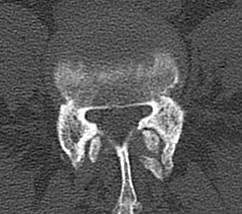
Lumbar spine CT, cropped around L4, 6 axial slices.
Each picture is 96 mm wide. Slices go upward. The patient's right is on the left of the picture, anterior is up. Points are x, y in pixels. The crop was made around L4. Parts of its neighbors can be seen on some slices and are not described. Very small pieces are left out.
Image 1, axial, parts of L4: right inferior articular process of L4 at (95, 146); left inferior articular process of L4 at (151, 139).
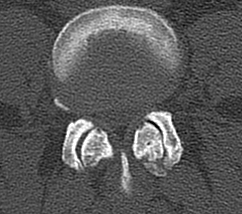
Image 2, axial, parts of L4: vertebral body of L4 at (82, 32); right lamina of L4 at (104, 150); left lamina of L4 at (139, 148); right inferior articular process of L4 at (89, 144); left inferior articular process of L4 at (154, 138); spinous process of L4 at (127, 181).
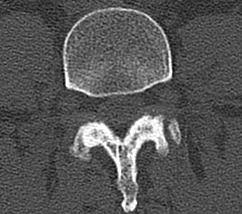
Image 3, axial, parts of L4: vertebral body of L4 at (114, 51); right lamina of L4 at (96, 133); left lamina of L4 at (145, 129); spinous process of L4 at (126, 172).
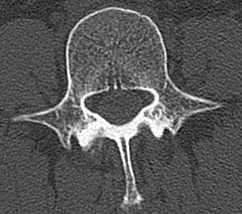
Image 4, axial, parts of L4: vertebral body of L4 at (112, 49); right pedicle of L4 at (72, 99); left pedicle of L4 at (167, 92); right transverse process of L4 at (47, 118); left transverse process of L4 at (195, 104); right lamina and pars region of L4 at (87, 126); left lamina and pars region of L4 at (158, 117); spinous process of L4 at (131, 197).
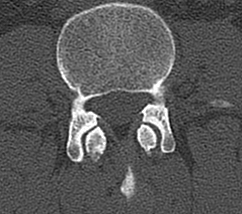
Image 5, axial, parts of L4: vertebral body of L4 at (116, 47); right pedicle of L4 at (80, 102); left pedicle of L4 at (158, 97); left transverse process of L4 at (221, 103); right superior articular process of L4 at (86, 120); left superior articular process of L4 at (158, 115).
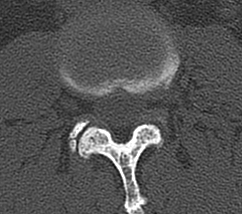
Image 6, axial, parts of L4: right superior articular process of L4 at (80, 125); left superior articular process of L4 at (166, 127).
- Widths on image 4: right pedicle about 9 mm, left pedicle about 10 mm.
- On image 4 the pedicles lie about 26 mm apart.
- Midline anteroposterior diameter of the bony canal: about 12 mm.
- The vertebral body measures about 42 mm across at its waist and 34 mm from front to back.